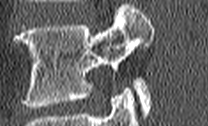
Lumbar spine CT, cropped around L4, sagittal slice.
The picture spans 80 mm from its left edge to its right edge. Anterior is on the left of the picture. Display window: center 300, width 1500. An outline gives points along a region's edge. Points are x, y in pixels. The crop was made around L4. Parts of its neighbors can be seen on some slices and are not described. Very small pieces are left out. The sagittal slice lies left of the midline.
- The slice cuts L4 through the vertebral body, the left pedicle, the left superior articular process, the left lamina and pars region and the left inferior articular process.
Vertebral body of L4: outline 76,24 86,24 94,32 89,53 92,72 88,77 94,90 80,101 38,109 24,106 30,58 27,49 14,44 12,36 39,25.
The left pedicle of L4 is at outline 100,30 106,30 108,65 92,70 89,58 91,41 94,33.
Left superior articular process of L4: outline 123,2 132,2 150,17 156,33 147,49 124,41 111,28 114,11.
The left lamina and pars region of L4 appears in 2 pieces: outline 111,26 125,41 137,46 117,72 107,66 108,45 106,29; outline 137,77 142,77 146,80 149,88 134,89 131,86 131,82.
Position of the left inferior articular process of L4: outline 135,88 149,88 151,92 152,108 147,118 141,116.